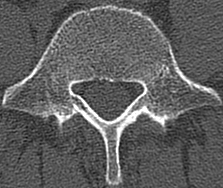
CT of the L5 vertebra, three planes.
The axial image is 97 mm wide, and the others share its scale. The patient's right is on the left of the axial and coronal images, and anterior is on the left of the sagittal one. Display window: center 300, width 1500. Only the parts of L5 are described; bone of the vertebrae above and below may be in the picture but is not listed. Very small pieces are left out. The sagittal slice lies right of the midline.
Image 1, axial, parts of L5: the vertebral body, both pedicles, both transverse processes, both laminae with the pars regions and the spinous process.
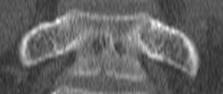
Image 2, coronal, parts of L5: the vertebral body, both pedicles and both transverse processes.
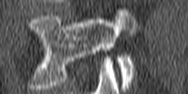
Image 3, sagittal, parts of L5: the vertebral body, the right pedicle, the right superior articular process, the right lamina and pars region and the right inferior articular process.
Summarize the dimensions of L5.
- Midline anteroposterior diameter of the bony canal: about 16 mm.